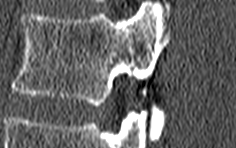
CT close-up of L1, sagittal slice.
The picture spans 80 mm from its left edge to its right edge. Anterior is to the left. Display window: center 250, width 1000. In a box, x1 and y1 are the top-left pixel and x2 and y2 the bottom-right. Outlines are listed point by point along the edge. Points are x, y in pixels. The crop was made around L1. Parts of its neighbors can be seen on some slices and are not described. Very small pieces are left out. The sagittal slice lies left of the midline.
- Parts of L1 on this slice: the vertebral body, the left pedicle, the left superior articular process, the left lamina and pars region and the left inferior articular process.
Position of the vertebral body of L1: box x1=10 y1=14 x2=117 y2=106.
Position of the left pedicle of L1: box x1=113 y1=20 x2=129 y2=76.
The left superior articular process of L1 is at box x1=130 y1=0 x2=171 y2=53.
The left lamina and pars region of L1 is at outline 131,19 131,39 137,44 152,46 160,53 153,76 147,81 146,96 141,93 144,83 128,74 128,24.
Left inferior articular process of L1: box x1=148 y1=105 x2=166 y2=142.